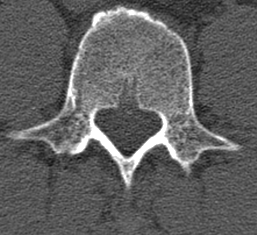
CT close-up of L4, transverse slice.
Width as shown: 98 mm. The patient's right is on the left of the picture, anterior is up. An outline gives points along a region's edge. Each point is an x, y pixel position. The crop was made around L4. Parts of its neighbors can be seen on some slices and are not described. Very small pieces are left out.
- The slice cuts L4 through the vertebral body, both pedicles, both transverse processes, the left superior articular process, both laminae with the pars regions and the spinous process.
- The interpedicular distance on this slice is about 25 mm.
Vertebral body of L4: outline 117,6 146,9 186,38 195,101 155,115 135,108 102,110 65,93 72,56 93,16.
Position of the right pedicle of L4: outline 66,93 104,109 96,117 94,125 65,125 62,127 53,127 51,125 49,121 61,109.
The left pedicle of L4 is at outline 191,101 194,101 196,116 205,127 201,135 160,130 161,122 157,114 183,106.
The right transverse process of L4 is at outline 48,121 53,127 52,136 46,143 14,141 7,137 9,131 29,128.
Left transverse process of L4: outline 204,128 231,139 242,149 238,151 202,151 200,144 201,133.
The left superior articular process of L4 is at outline 183,160 188,160 191,163 191,172 188,175 180,166.
The right lamina and pars region of L4 is at outline 83,124 96,124 109,136 127,156 126,169 118,169 108,154 94,141 78,156 57,156 45,145 52,135 53,127.
Position of the left lamina and pars region of L4: outline 159,129 200,134 201,148 205,151 191,166 187,160 184,160 180,165 168,156 162,146 159,146 145,156 135,172 128,170 127,156.
Spinous process of L4: outline 127,168 135,172 134,182 129,193 125,190 118,173 118,169.